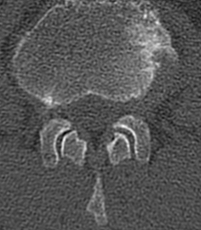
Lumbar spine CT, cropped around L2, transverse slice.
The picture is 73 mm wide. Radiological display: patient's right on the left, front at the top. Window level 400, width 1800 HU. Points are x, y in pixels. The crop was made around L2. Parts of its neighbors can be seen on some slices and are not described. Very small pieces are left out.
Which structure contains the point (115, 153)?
The left lamina of L2.
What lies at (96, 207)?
The spinous process of L2.
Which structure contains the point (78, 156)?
The right lamina of L2.
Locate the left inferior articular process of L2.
(122, 139).